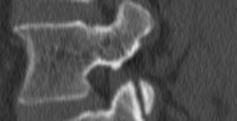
Lumbar spine CT, cropped around L4, sagittal slice.
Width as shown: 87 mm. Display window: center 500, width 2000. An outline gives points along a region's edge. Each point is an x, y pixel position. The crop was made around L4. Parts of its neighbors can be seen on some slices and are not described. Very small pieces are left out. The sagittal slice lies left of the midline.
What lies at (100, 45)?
The left pedicle of L4.
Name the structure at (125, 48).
The left lamina and pars region of L4.
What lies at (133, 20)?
The left superior articular process of L4.
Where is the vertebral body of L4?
Outline 79,18 95,25 85,46 91,67 89,95 82,100 18,103 27,55 13,26.
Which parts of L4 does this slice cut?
The vertebral body, the left pedicle, the left superior articular process, the left lamina and pars region and the left inferior articular process.